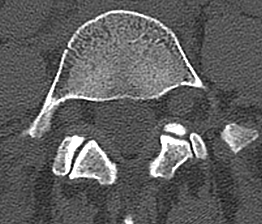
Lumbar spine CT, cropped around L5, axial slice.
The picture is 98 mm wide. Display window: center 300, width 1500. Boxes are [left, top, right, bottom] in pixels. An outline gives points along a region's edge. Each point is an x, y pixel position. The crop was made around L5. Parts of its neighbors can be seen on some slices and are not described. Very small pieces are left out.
Vertebral body of L5: box [52, 10, 205, 102].
Position of the right pedicle of L5: outline 52,85 79,99 68,99 53,122 36,115.
The right transverse process of L5 is at box [18, 115, 45, 140].
Position of the right lamina and pars region of L5: box [86, 139, 117, 187].
Position of the left lamina of L5: box [149, 134, 182, 180].
Right inferior articular process of L5: box [69, 142, 89, 179].
Left inferior articular process of L5: box [167, 135, 193, 164].
The slice cuts L5 through the vertebral body, the right pedicle, the right transverse process, the right lamina and pars region, the left lamina and both inferior articular processes.